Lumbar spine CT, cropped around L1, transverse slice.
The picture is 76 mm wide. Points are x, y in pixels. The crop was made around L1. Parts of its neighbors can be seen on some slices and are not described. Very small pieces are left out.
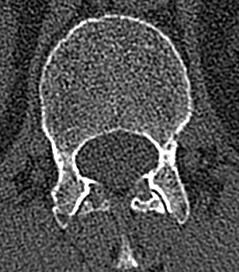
Findings: Parts of L1 on this slice: the vertebral body, both pedicles, both superior articular processes and both laminae with the pars regions. Width of the right pedicle on this slice: about 7 mm.
The vertebral body of L1 is at (115, 73).
Position of the right pedicle of L1: (63, 157).
The left pedicle of L1 is at (165, 154).
Right superior articular process of L1: (76, 187).
Position of the left superior articular process of L1: (160, 179).
Position of the right lamina and pars region of L1: (62, 172).
The left lamina and pars region of L1 is at (173, 167).